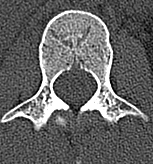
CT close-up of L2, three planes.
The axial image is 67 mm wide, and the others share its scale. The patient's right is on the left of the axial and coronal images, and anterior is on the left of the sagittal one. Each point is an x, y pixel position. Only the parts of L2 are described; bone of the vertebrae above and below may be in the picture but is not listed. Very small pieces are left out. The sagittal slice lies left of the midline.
Image 1, axial, parts of L2: vertebral body of L2 at (74, 39); right pedicle of L2 at (46, 86); left pedicle of L2 at (103, 87); right transverse process of L2 at (22, 109); left transverse process of L2 at (132, 110); right superior articular process of L2 at (39, 113); left superior articular process of L2 at (112, 113); right lamina and pars region of L2 at (52, 99); left lamina and pars region of L2 at (97, 102).
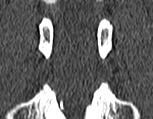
Image 2, coronal, parts of L2: right pedicle of L2 at (46, 27); left pedicle of L2 at (105, 29).
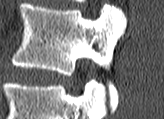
Image 3, sagittal, parts of L2: vertebral body of L2 at (51, 37); left pedicle of L2 at (87, 35); left superior articular process of L2 at (111, 25); left lamina and pars region of L2 at (103, 50); left inferior articular process of L2 at (112, 90).
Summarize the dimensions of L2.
Summary: Width of the left pedicle on image 1: about 6 mm.